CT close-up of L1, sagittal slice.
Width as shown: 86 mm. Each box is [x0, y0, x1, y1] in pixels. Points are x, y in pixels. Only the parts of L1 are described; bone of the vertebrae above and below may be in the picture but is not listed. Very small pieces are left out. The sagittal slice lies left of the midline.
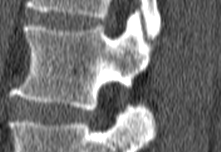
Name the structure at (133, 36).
The left superior articular process of L1.
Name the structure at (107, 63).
The left pedicle of L1.
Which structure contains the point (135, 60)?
The left lamina and pars region of L1.
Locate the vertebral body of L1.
Box [9, 25, 106, 110].